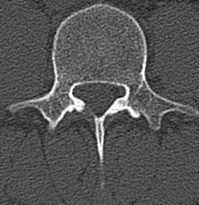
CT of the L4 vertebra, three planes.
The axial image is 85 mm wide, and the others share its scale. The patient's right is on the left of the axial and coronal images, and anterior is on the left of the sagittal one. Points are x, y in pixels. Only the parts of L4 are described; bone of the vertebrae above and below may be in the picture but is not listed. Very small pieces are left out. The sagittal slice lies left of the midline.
Image 1, axial, parts of L4: vertebral body of L4 at (102, 44); right pedicle of L4 at (59, 90); left pedicle of L4 at (140, 89); right transverse process of L4 at (37, 103); left transverse process of L4 at (164, 105); right lamina and pars region of L4 at (54, 111); left lamina and pars region of L4 at (136, 107); spinous process of L4 at (99, 130).
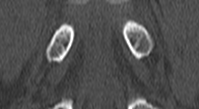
Image 2, coronal, parts of L4: right pedicle of L4 at (59, 46); left pedicle of L4 at (136, 36).
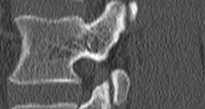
Image 3, sagittal, parts of L4: vertebral body of L4 at (49, 45); left pedicle of L4 at (89, 42); left superior articular process of L4 at (114, 15); left lamina and pars region of L4 at (107, 40); left inferior articular process of L4 at (121, 88).
On image 1 the right pedicle is about 9 mm wide and the left pedicle about 10 mm. The interpedicular distance on image 1 is about 22 mm. The bony canal measures about 13 mm from front to back in the midline.